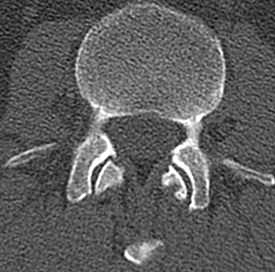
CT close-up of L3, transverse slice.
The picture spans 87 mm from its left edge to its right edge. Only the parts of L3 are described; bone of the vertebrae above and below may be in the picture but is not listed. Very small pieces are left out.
Parts of L3 on this slice: the vertebral body, both pedicles, both transverse processes, both superior articular processes and both laminae with the pars regions.